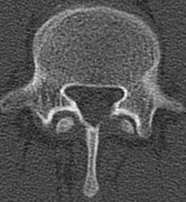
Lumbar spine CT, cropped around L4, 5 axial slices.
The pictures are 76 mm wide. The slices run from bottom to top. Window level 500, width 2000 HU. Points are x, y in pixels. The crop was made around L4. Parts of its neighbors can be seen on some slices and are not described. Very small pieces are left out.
Image 1, axial, parts of L4: right inferior articular process of L4 at (64, 124); left inferior articular process of L4 at (125, 125).
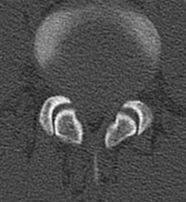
Image 2, axial, parts of L4: vertebral body of L4 at (49, 36); right lamina of L4 at (74, 134); left lamina of L4 at (116, 133); right inferior articular process of L4 at (62, 118); left inferior articular process of L4 at (129, 122); spinous process of L4 at (95, 176).
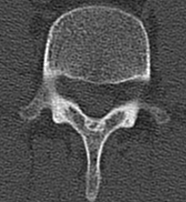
Image 3, axial, parts of L4: vertebral body of L4 at (100, 45); right pedicle of L4 at (48, 90); right transverse process of L4 at (23, 111); left transverse process of L4 at (162, 114); right lamina and pars region of L4 at (63, 111); left lamina and pars region of L4 at (124, 116); spinous process of L4 at (93, 178).
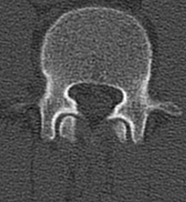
Image 4, axial, parts of L4: vertebral body of L4 at (96, 44); right pedicle of L4 at (54, 89); left pedicle of L4 at (138, 92); left transverse process of L4 at (164, 106); right superior articular process of L4 at (49, 115); left superior articular process of L4 at (123, 111); right lamina and pars region of L4 at (43, 102); left lamina and pars region of L4 at (143, 107).
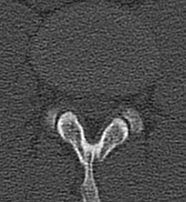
Image 5, axial, parts of L4: right superior articular process of L4 at (50, 118); left superior articular process of L4 at (134, 117).
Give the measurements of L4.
- On image 4 the right pedicle is about 10 mm wide and the left pedicle about 11 mm.
- On image 4 the pedicles lie about 21 mm apart.
- The bony canal measures about 13 mm from front to back in the midline.
- The vertebral body measures about 44 mm across at its waist and 31 mm from front to back.